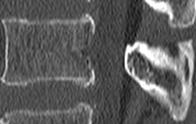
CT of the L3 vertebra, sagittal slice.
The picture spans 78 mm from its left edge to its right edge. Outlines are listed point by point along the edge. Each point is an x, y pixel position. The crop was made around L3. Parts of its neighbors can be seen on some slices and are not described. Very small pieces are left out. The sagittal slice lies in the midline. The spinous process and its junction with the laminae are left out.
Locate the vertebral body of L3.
Outline (83, 14) (96, 18) (91, 51) (95, 85) (82, 88) (75, 83) (36, 83) (9, 88) (0, 82) (5, 50) (2, 19) (44, 22) (76, 19).
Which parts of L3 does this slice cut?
The vertebral body.
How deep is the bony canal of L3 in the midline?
Midline anteroposterior diameter of the bony canal: about 12 mm.